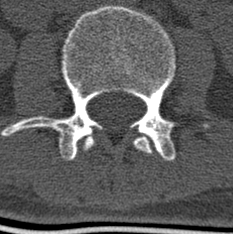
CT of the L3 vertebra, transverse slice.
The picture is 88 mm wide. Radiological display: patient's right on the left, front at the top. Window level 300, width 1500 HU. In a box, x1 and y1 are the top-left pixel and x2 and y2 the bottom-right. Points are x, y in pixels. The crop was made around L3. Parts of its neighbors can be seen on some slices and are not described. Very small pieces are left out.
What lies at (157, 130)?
The left superior articular process of L3.
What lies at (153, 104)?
The left pedicle of L3.
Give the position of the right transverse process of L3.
Box x1=1 y1=115 x2=62 y2=137.